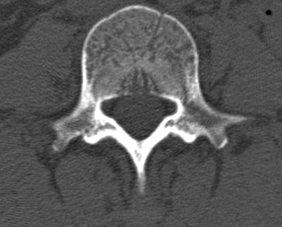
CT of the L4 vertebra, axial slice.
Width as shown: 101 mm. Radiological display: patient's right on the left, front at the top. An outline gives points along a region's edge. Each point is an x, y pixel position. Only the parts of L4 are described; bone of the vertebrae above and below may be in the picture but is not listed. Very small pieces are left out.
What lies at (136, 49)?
The vertebral body of L4.
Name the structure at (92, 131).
The right lamina and pars region of L4.
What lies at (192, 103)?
The left pedicle of L4.
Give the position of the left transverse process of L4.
Outline (222, 114) (243, 116) (247, 120) (226, 127).
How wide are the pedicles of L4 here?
Widths on this slice: right pedicle about 9 mm, left pedicle about 11 mm.